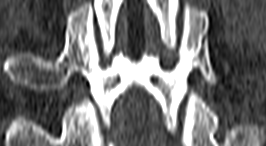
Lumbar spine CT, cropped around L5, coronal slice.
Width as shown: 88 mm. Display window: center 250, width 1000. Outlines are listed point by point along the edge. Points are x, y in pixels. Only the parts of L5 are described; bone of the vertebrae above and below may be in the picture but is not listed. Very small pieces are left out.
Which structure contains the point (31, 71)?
The right transverse process of L5.
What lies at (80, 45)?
The right superior articular process of L5.
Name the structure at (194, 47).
The left superior articular process of L5.
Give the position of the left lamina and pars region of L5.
Outline (143, 53) (155, 53) (160, 66) (166, 71) (174, 70) (178, 61) (199, 63) (209, 56) (218, 81) (208, 83) (198, 71) (192, 71) (187, 77) (187, 94) (163, 98) (162, 108) (158, 107) (160, 101) (148, 89) (137, 89) (137, 62) (142, 59).
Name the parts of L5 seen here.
The right transverse process, both superior articular processes, both laminae with the pars regions and both inferior articular processes.